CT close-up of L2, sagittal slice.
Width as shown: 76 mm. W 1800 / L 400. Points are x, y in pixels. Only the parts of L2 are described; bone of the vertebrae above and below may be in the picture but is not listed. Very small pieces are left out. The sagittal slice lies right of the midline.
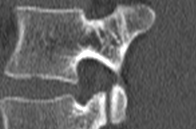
- The slice cuts L2 through the vertebral body, the right pedicle, the right superior articular process, the right lamina and pars region and the right inferior articular process.
The vertebral body of L2 is at (47, 46).
The right pedicle of L2 is at (90, 48).
The right superior articular process of L2 is at (127, 20).
Right lamina and pars region of L2: (113, 55).
Position of the right inferior articular process of L2: (118, 99).